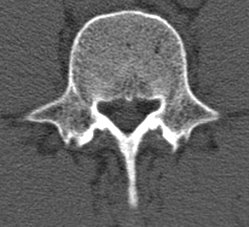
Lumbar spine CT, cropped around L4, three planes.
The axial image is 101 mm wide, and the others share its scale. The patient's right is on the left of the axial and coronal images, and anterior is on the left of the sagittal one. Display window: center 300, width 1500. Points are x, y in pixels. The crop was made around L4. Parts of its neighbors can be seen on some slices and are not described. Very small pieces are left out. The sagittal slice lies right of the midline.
Image 1, axial, parts of L4: vertebral body of L4 at (128, 54); right pedicle of L4 at (73, 102); left pedicle of L4 at (181, 102); right transverse process of L4 at (53, 109); left transverse process of L4 at (202, 112); right lamina and pars region of L4 at (70, 127); left lamina and pars region of L4 at (174, 127); spinous process of L4 at (129, 159).
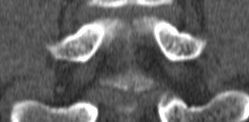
Image 2, coronal, parts of L4: vertebral body of L4 at (145, 25); right pedicle of L4 at (79, 48); left pedicle of L4 at (175, 45); right transverse process of L4 at (52, 48); left transverse process of L4 at (199, 43).
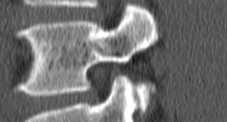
Image 3, sagittal, parts of L4: vertebral body of L4 at (62, 50); right pedicle of L4 at (103, 44); right superior articular process of L4 at (141, 26); right lamina and pars region of L4 at (123, 52); right inferior articular process of L4 at (144, 89).
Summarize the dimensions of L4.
- Widths on image 1: right pedicle about 16 mm, left pedicle about 14 mm.
- The interpedicular distance on image 1 is about 27 mm.
- The bony canal measures about 12 mm from front to back in the midline.